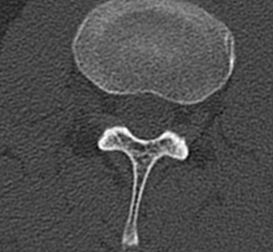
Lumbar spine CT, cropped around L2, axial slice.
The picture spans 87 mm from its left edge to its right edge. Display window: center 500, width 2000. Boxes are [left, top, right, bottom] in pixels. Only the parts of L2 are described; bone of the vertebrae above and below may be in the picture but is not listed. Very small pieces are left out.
Findings: Parts of L2 on this slice: the vertebral body, both laminae and the spinous process.
Position of the vertebral body of L2: box [71, 0, 237, 106].
Position of the right lamina of L2: box [97, 126, 143, 168].
Position of the left lamina of L2: box [140, 130, 190, 167].
Position of the spinous process of L2: box [122, 165, 153, 248].